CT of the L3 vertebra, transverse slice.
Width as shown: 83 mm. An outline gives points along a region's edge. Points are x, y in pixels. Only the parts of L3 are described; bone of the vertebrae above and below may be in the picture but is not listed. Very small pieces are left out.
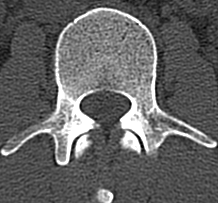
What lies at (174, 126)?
The left transverse process of L3.
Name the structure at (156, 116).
The left lamina and pars region of L3.
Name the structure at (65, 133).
The right superior articular process of L3.
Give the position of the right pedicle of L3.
Outline 59,97 81,99 81,112 53,113 56,99.
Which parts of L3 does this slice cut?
The vertebral body, both pedicles, both transverse processes, both superior articular processes and both laminae with the pars regions.
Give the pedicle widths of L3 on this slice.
On this slice the right pedicle is about 10 mm wide and the left pedicle about 10 mm.